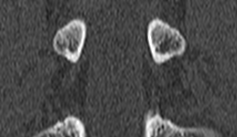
Lumbar spine CT, cropped around L3, coronal slice.
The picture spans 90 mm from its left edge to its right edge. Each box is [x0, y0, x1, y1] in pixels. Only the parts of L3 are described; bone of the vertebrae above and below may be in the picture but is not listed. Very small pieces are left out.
Right pedicle of L3: box [52, 19, 87, 62].
The left pedicle of L3 is at box [147, 17, 186, 65].
The slice cuts L3 through both pedicles.